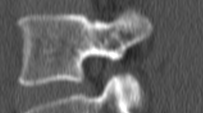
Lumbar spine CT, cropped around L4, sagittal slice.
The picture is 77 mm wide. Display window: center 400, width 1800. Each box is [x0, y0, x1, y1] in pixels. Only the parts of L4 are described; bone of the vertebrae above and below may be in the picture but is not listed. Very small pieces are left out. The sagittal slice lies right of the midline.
Parts of L4 on this slice: the vertebral body, the right pedicle, the right superior articular process, the right lamina and pars region and the right inferior articular process.
Vertebral body of L4: box [17, 12, 88, 86].
The right pedicle of L4 is at box [83, 19, 111, 59].
Right superior articular process of L4: box [112, 8, 154, 43].
Right lamina and pars region of L4: box [109, 22, 138, 60].
Position of the right inferior articular process of L4: box [127, 75, 140, 90].